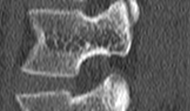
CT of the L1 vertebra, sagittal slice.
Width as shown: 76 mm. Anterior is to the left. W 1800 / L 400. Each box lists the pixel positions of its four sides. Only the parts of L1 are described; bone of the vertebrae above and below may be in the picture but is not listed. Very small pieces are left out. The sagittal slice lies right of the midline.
Findings: The slice cuts L1 through the vertebral body, the right pedicle, the right superior articular process and the right lamina and pars region.
Position of the vertebral body of L1: box left=19, top=9, right=88, bottom=77.
Position of the right pedicle of L1: box left=84, top=14, right=103, bottom=59.
The right superior articular process of L1 is at box left=106, top=0, right=133, bottom=38.
The right lamina and pars region of L1 is at box left=102, top=11, right=132, bottom=58.